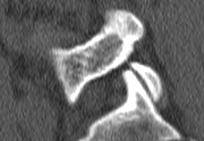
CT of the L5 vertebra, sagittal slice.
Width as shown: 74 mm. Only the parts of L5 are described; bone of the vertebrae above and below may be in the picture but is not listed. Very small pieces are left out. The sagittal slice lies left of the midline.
Of L5, the slice shows the vertebral body, the left pedicle, the left superior articular process, the left lamina and pars region and the left inferior articular process.